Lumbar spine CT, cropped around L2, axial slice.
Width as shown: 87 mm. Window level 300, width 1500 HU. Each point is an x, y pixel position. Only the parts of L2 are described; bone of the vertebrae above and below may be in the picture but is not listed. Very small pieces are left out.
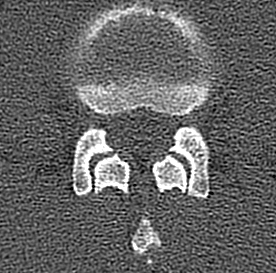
The slice cuts L2 through both laminae, both inferior articular processes and the spinous process.
The right lamina of L2 is at (119, 178).
Position of the left lamina of L2: (158, 169).
Right inferior articular process of L2: (101, 171).
Position of the left inferior articular process of L2: (177, 172).
Position of the spinous process of L2: (145, 237).